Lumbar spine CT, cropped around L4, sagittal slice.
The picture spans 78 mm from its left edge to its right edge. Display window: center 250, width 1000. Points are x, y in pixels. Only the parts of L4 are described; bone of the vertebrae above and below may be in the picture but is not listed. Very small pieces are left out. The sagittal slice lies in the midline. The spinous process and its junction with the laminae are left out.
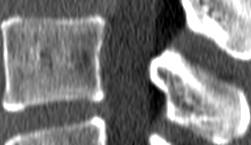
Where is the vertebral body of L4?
(43, 61).
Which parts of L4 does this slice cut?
The vertebral body.
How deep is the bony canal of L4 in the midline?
The bony canal measures about 15 mm from front to back in the midline.